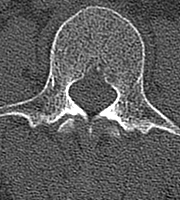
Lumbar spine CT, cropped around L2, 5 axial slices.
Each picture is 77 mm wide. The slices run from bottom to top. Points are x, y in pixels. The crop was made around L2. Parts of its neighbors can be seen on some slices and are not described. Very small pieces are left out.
Image 1, axial, parts of L2: right inferior articular process of L2 at (64, 127); left inferior articular process of L2 at (113, 131).
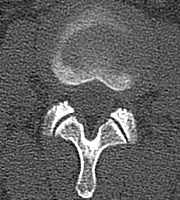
Image 2, axial, parts of L2: right lamina of L2 at (76, 134); left lamina of L2 at (105, 137); right inferior articular process of L2 at (64, 126); left inferior articular process of L2 at (116, 128); spinous process of L2 at (86, 184).
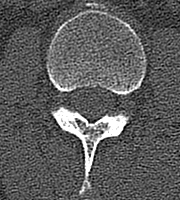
Image 3, axial, parts of L2: vertebral body of L2 at (95, 47); right lamina of L2 at (69, 121); left lamina of L2 at (109, 126); spinous process of L2 at (89, 147).
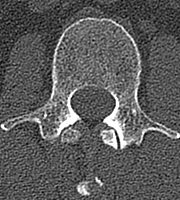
Image 4, axial, parts of L2: vertebral body of L2 at (98, 52); right pedicle of L2 at (56, 99); left pedicle of L2 at (131, 104); right transverse process of L2 at (7, 125); left transverse process of L2 at (150, 125); right superior articular process of L2 at (64, 119); left superior articular process of L2 at (126, 133); right lamina and pars region of L2 at (47, 114); left lamina and pars region of L2 at (136, 120).
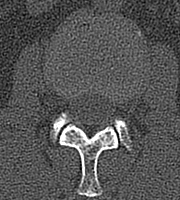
Image 5, axial, parts of L2: right superior articular process of L2 at (62, 120); left superior articular process of L2 at (121, 126).
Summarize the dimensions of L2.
- On image 4 the right pedicle is about 9 mm wide and the left pedicle about 10 mm.
- On image 4 the pedicles lie about 19 mm apart.
- Midline anteroposterior diameter of the bony canal: about 15 mm.
- The vertebral body measures about 39 mm across at its waist and 30 mm from front to back.